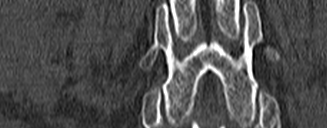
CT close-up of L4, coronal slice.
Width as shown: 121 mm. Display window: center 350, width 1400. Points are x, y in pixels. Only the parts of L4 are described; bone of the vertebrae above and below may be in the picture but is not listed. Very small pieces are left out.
Of L4, the slice shows both superior articular processes, both laminae with the pars regions and both inferior articular processes.
{"right superior articular process of L4": "(162, 32)", "left superior articular process of L4": "(252, 18)", "right lamina and pars region of L4": "(185, 75)", "left lamina and pars region of L4": "(236, 72)", "right inferior articular process of L4": "(177, 113)", "left inferior articular process of L4": "(244, 113)"}